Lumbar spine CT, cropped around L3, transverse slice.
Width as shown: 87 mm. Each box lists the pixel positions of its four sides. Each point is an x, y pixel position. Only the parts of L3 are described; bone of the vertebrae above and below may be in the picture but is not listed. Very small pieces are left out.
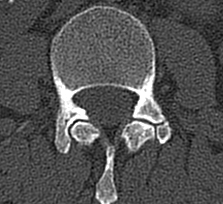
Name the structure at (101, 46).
The vertebral body of L3.
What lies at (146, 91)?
The left pedicle of L3.
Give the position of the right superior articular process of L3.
Box left=54, top=105, right=90, bottom=153.